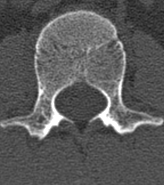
CT of the L2 vertebra, three planes.
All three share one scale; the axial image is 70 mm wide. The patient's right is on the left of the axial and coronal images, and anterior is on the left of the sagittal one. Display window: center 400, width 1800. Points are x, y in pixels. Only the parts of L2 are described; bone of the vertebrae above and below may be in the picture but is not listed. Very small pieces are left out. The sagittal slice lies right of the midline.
Image 1, axial, parts of L2: vertebral body of L2 at (79, 46); right pedicle of L2 at (43, 101); left pedicle of L2 at (114, 99); right transverse process of L2 at (18, 121); left transverse process of L2 at (142, 118); right superior articular process of L2 at (39, 133); left superior articular process of L2 at (128, 128); right lamina and pars region of L2 at (50, 118); left lamina and pars region of L2 at (111, 117).
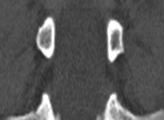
Image 2, coronal, parts of L2: right pedicle of L2 at (45, 39); left pedicle of L2 at (114, 31).
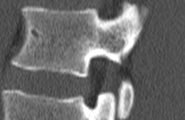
Image 3, sagittal, parts of L2: vertebral body of L2 at (61, 41); right pedicle of L2 at (102, 40); right superior articular process of L2 at (128, 23); right lamina and pars region of L2 at (120, 47); right inferior articular process of L2 at (126, 99).
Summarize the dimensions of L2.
On image 1 the right pedicle is about 8 mm wide and the left pedicle about 7 mm. The interpedicular distance on image 1 is about 22 mm.